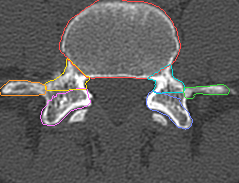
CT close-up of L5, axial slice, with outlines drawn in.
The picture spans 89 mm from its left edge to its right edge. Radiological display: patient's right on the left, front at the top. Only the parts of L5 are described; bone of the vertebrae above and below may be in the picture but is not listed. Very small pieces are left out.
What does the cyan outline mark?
The left pedicle of L5.
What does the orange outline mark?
The right transverse process of L5.
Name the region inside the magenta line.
The right superior articular process of L5.
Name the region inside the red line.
The vertebral body of L5.
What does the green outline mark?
The left transverse process of L5.
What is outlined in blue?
The left superior articular process of L5.
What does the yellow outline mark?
The right pedicle of L5.